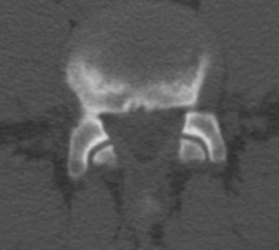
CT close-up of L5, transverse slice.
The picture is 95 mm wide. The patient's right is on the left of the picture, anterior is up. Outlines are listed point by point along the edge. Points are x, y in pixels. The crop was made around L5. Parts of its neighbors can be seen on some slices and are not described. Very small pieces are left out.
{"vertebral body of L5": "outline 83,49 93,49 112,71 142,81 159,77 191,55 206,54 211,62 197,103 190,107 151,114 98,115 82,112 64,79 64,65", "right pedicle of L5": "outline 83,111 98,114 101,121 93,119 79,121", "right superior articular process of L5": "outline 89,119 102,120 110,139 90,155 87,174 72,179 66,172 70,129 78,121", "left superior articular process of L5": "outline 199,110 218,117 228,144 228,159 222,164 210,163 207,148 197,137 180,134 186,112"}
Of L5, the slice shows the vertebral body, the right pedicle and both superior articular processes.